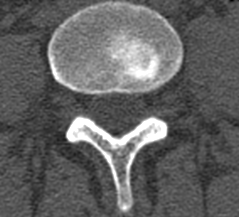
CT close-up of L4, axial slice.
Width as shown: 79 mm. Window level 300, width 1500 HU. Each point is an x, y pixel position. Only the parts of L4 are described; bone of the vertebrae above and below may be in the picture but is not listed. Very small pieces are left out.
Parts of L4 on this slice: the vertebral body, both laminae and the spinous process.
Vertebral body of L4: (115, 46).
Right lamina of L4: (80, 128).
Left lamina of L4: (152, 128).
Spinous process of L4: (120, 164).